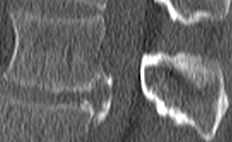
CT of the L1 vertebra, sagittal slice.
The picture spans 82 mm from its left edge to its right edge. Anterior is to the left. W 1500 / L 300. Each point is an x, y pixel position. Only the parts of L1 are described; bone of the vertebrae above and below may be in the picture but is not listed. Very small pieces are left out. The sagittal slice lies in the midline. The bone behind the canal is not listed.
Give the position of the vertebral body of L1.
(57, 55).
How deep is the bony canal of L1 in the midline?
The bony canal measures about 12 mm from front to back in the midline.